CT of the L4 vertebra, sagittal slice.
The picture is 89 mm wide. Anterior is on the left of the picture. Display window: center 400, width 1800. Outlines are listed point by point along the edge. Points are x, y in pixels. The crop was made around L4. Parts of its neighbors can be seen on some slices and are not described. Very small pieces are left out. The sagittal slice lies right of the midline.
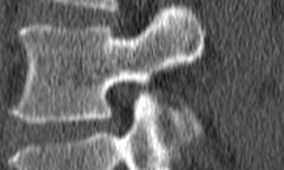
Position of the vertebral body of L4: outline 27,24 111,27 116,38 110,69 113,87 108,94 114,114 109,121 24,124 11,118 9,108 22,92 26,69 16,31.
Right pedicle of L4: outline 122,36 138,38 139,83 123,82 113,86 111,60 115,39.
Position of the right superior articular process of L4: outline 168,3 191,7 207,31 204,56 188,67 148,61 136,41.
The right lamina and pars region of L4 is at outline 138,42 148,59 158,63 168,63 175,69 158,74 149,86 141,86.
The right inferior articular process of L4 is at outline 171,107 188,108 202,126 199,139 186,144 178,161 172,156 175,133 169,115.
Of L4, the slice shows the vertebral body, the right pedicle, the right superior articular process, the right lamina and pars region and the right inferior articular process.